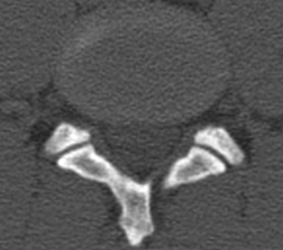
CT close-up of L4, transverse slice.
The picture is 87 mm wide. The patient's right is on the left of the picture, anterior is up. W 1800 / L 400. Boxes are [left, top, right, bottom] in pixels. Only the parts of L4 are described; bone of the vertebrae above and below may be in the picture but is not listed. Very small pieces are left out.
The slice cuts L4 through both laminae, both inferior articular processes and the spinous process.
The right lamina of L4 is at box [83, 149, 138, 193].
Left lamina of L4, in 2 parts: box [138, 179, 152, 192]; box [162, 151, 208, 189].
Position of the right inferior articular process of L4: box [55, 143, 95, 179].
The left inferior articular process of L4 is at box [190, 146, 227, 178].
Spinous process of L4: box [114, 192, 155, 247].